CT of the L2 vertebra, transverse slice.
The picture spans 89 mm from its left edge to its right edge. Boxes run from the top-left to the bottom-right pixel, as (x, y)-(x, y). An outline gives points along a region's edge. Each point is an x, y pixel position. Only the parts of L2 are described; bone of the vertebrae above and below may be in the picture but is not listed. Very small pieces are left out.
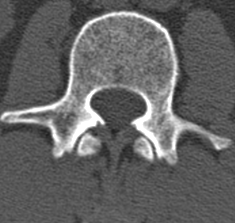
The slice cuts L2 through the vertebral body, both pedicles, both transverse processes, both superior articular processes and both laminae with the pars regions. On this slice the pedicles lie about 20 mm apart.
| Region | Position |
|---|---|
| vertebral body of L2 | box (68, 10)-(180, 97) |
| right pedicle of L2 | box (55, 85)-(95, 108) |
| left pedicle of L2 | box (141, 93)-(178, 119) |
| right transverse process of L2 | box (0, 102)-(56, 125) |
| left transverse process of L2 | outline (178, 119) (197, 124) (217, 135) (228, 137) (233, 141) (233, 146) (228, 150) (216, 151) (207, 139) (193, 132) (182, 133) (178, 127) |
| right superior articular process of L2 | box (52, 110)-(96, 158) |
| left superior articular process of L2 | box (136, 117)-(178, 166) |
| right lamina and pars region of L2 | outline (56, 106) (92, 107) (106, 123) (93, 127) (96, 121) (95, 114) (87, 110) (73, 116) (52, 138) (45, 123) |
| left lamina and pars region of L2 | outline (147, 117) (178, 119) (178, 126) (182, 135) (178, 140) (177, 148) (170, 142) (165, 130) (153, 120) |